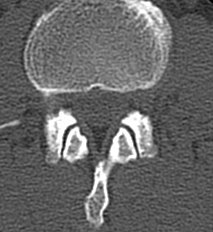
CT of the L2 vertebra, transverse slice.
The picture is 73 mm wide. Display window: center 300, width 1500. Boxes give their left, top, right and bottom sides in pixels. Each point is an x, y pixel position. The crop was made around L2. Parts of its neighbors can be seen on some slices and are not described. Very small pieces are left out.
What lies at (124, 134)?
The left inferior articular process of L2.
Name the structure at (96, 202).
The spinous process of L2.
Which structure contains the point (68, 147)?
The right inferior articular process of L2.
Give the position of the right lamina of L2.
Box left=69, top=133, right=89, bottom=164.